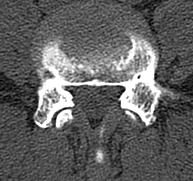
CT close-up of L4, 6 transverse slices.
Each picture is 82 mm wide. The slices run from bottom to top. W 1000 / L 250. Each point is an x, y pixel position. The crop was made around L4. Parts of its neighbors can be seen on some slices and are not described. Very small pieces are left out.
Image 1, axial, parts of L4: right inferior articular process of L4 at (65, 116).
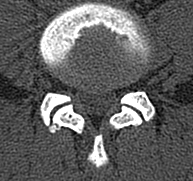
Image 2, axial, parts of L4: vertebral body of L4 at (60, 35); right lamina of L4 at (76, 122); left lamina of L4 at (116, 121); right inferior articular process of L4 at (59, 118); left inferior articular process of L4 at (131, 117); spinous process of L4 at (98, 156).
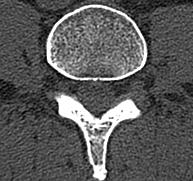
Image 3, axial, parts of L4: vertebral body of L4 at (95, 42); right lamina of L4 at (69, 107); left lamina of L4 at (125, 110); spinous process of L4 at (97, 143).
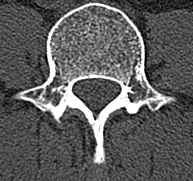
Image 4, axial, parts of L4: vertebral body of L4 at (93, 41); right pedicle of L4 at (55, 81); left pedicle of L4 at (138, 81); right transverse process of L4 at (32, 95); left transverse process of L4 at (161, 99); right lamina and pars region of L4 at (57, 102); left lamina and pars region of L4 at (132, 100); spinous process of L4 at (99, 156).
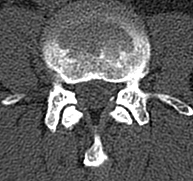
Image 5, axial, parts of L4: vertebral body of L4 at (131, 56); right pedicle of L4 at (58, 82); left pedicle of L4 at (132, 82); right transverse process of L4 at (10, 100); left transverse process of L4 at (182, 108); right superior articular process of L4 at (59, 98); left superior articular process of L4 at (135, 102).
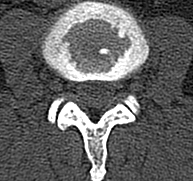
Image 6, axial, parts of L4: right superior articular process of L4 at (55, 105); left superior articular process of L4 at (131, 101).
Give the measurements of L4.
Summary: Widths on image 4: right pedicle about 11 mm, left pedicle about 12 mm. The interpedicular distance on image 4 is about 21 mm. Midline anteroposterior diameter of the bony canal: about 13 mm. The vertebral body measures about 42 mm across at its waist and 32 mm from front to back.